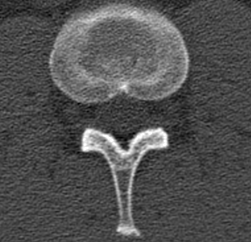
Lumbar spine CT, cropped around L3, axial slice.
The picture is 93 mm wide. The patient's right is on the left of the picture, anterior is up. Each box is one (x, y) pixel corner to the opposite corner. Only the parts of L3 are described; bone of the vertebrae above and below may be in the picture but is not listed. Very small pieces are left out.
The vertebral body of L3 is at box (47, 1) to (191, 104).
The right lamina of L3 is at box (79, 126) to (124, 165).
The left lamina of L3 is at box (124, 126) to (169, 165).
The spinous process of L3 is at box (108, 165) to (141, 237).
Of L3, the slice shows the vertebral body, both laminae and the spinous process.